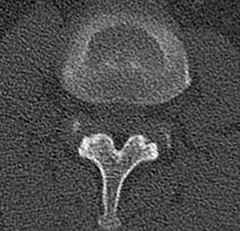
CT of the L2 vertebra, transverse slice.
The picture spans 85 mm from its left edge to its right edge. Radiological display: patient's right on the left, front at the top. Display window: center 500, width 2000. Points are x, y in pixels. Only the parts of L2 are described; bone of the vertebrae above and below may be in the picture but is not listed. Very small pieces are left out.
Of L2, the slice shows the vertebral body, both laminae and the spinous process.
{"vertebral body of L2": "(119, 56)", "right lamina of L2": "(99, 148)", "left lamina of L2": "(138, 148)", "spinous process of L2": "(113, 178)"}